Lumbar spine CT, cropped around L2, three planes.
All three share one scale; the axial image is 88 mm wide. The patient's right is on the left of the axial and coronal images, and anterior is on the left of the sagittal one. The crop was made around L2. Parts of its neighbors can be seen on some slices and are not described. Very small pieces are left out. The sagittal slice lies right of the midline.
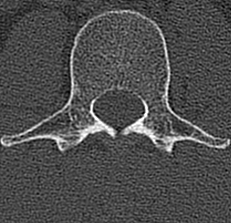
Image 1, axial, parts of L2: the vertebral body, both pedicles, both transverse processes, the left superior articular process and both laminae with the pars regions.
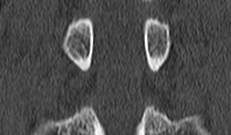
Image 2, coronal, parts of L2: the vertebral body and both pedicles.
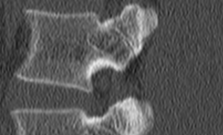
Image 3, sagittal, parts of L2: the vertebral body, the right pedicle, the right superior articular process and the right lamina and pars region.
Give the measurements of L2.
On image 1 the right pedicle is about 11 mm wide and the left pedicle about 10 mm. The interpedicular distance on image 1 is about 19 mm.